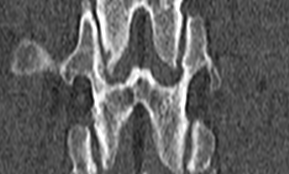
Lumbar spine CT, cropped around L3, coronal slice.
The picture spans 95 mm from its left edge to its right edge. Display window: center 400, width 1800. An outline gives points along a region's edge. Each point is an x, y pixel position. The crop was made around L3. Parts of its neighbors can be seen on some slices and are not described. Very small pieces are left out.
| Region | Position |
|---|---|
| right transverse process of L3 | outline 24,37 39,40 49,50 55,69 31,76 11,73 12,48 |
| right superior articular process of L3 | outline 84,0 90,2 97,21 103,63 83,63 76,48 |
| left superior articular process of L3 | outline 187,13 205,17 210,47 200,67 181,70 |
| right lamina and pars region of L3 | outline 76,47 84,63 103,63 112,84 123,81 130,66 143,66 143,108 136,107 121,134 120,148 101,124 93,123 88,80 79,76 69,87 58,78 59,63 |
| left lamina and pars region of L3 | outline 209,51 223,77 223,86 216,93 211,93 206,72 202,70 196,74 191,81 188,96 190,123 182,124 169,134 164,142 160,158 154,150 152,130 143,109 143,66 152,70 161,84 173,84 179,79 182,69 192,69 198,66 |
| right inferior articular process of L3 | outline 94,122 102,124 119,146 116,162 106,173 100,164 100,153 93,129 |
| left inferior articular process of L3 | outline 187,123 191,123 191,129 186,143 184,171 182,173 172,173 160,161 162,147 172,130 |
The slice cuts L3 through the right transverse process, both superior articular processes, both laminae with the pars regions and both inferior articular processes.